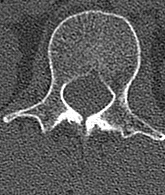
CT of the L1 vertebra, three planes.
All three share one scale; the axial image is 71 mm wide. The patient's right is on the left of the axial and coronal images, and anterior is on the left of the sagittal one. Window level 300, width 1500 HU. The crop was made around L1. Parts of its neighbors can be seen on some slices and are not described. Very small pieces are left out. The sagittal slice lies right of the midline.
Image 1, axial, parts of L1: the vertebral body, both pedicles, both transverse processes, the right superior articular process and both laminae with the pars regions.
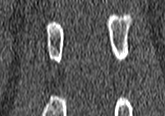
Image 2, coronal, parts of L1: the vertebral body and both pedicles.
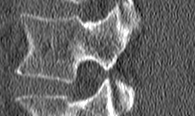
Image 3, sagittal, parts of L1: the vertebral body, the right pedicle, the right superior articular process, the right lamina and pars region and the right inferior articular process.
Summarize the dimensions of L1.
Widths on image 1: right pedicle about 7 mm, left pedicle about 7 mm. The interpedicular distance on image 1 is about 20 mm. The bony canal measures about 15 mm from front to back in the midline.